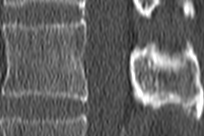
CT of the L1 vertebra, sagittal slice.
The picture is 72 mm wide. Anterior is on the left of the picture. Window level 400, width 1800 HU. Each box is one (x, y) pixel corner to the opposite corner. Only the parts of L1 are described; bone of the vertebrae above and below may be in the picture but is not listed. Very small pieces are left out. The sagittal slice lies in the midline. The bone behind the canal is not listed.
Of L1, the slice shows the vertebral body. The body is about 27 mm high at the front, 25 mm centrally and 30 mm at the back. The bony canal measures about 16 mm from front to back in the midline.
{"vertebral body of L1": "box (1, 11) to (90, 103)"}